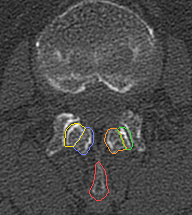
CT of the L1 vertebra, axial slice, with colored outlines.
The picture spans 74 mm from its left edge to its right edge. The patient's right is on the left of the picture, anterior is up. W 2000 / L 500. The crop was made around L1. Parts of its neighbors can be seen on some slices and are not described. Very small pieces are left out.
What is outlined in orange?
The left lamina of L1.
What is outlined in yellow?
The right inferior articular process of L1.
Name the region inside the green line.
The left inferior articular process of L1.
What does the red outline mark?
The spinous process of L1.
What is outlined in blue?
The right lamina of L1.